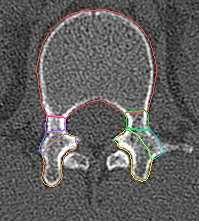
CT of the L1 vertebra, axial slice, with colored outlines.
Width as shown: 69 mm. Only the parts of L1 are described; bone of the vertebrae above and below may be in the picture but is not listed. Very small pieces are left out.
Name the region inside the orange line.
The right superior articular process of L1.
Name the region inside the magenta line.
The right pedicle of L1.
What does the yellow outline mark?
The left superior articular process of L1.
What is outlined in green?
The left pedicle of L1.
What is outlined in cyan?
The left lamina and pars region of L1.
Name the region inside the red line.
The vertebral body of L1.
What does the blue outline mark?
The right lamina and pars region of L1.